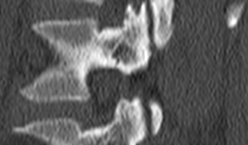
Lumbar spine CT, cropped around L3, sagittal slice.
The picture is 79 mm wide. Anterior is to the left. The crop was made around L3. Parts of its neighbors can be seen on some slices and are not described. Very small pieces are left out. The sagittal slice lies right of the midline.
Findings: Of L3, the slice shows the vertebral body, the right pedicle, the right superior articular process, the right lamina and pars region and the right inferior articular process.